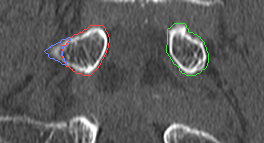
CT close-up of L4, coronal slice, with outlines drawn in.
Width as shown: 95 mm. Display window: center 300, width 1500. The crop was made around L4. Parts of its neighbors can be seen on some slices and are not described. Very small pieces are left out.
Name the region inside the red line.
The right pedicle of L4.
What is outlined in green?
The left pedicle of L4.
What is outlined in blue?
The right transverse process of L4.